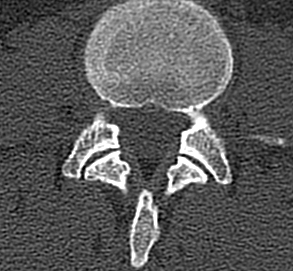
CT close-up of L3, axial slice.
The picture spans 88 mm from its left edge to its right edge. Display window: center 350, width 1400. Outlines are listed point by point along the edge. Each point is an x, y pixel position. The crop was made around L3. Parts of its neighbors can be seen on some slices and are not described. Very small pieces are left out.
Findings: Of L3, the slice shows both laminae, both inferior articular processes and the spinous process.
Right lamina of L3: outline (120, 159) (131, 168) (127, 180) (127, 194) (103, 182).
The left lamina of L3 is at outline (174, 163) (191, 184) (166, 197) (166, 172).
Position of the right inferior articular process of L3: outline (112, 150) (119, 150) (121, 159) (109, 176) (103, 182) (84, 179) (85, 168).
Position of the left inferior articular process of L3: outline (179, 154) (205, 169) (208, 181) (204, 184) (190, 184) (176, 167).
The spinous process of L3 is at outline (148, 203) (158, 207) (160, 237) (148, 263) (135, 269) (130, 265) (128, 230) (136, 206).